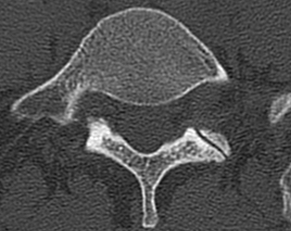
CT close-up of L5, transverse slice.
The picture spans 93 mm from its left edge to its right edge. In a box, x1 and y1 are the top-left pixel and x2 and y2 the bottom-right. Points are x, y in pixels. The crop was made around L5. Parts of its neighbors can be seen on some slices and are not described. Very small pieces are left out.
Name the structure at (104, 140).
The right lamina and pars region of L5.
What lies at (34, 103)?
The right transverse process of L5.
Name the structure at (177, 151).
The left lamina of L5.
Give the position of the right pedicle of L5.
Box x1=40 y1=72 x2=87 y2=104.